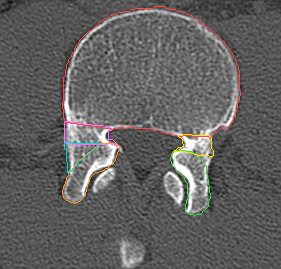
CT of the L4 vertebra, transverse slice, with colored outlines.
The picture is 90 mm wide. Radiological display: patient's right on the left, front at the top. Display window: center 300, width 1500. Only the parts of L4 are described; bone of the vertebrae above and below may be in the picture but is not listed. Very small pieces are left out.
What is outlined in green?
The left superior articular process of L4.
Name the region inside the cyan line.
The right lamina and pars region of L4.
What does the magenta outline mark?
The right pedicle of L4.
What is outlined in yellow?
The left pedicle of L4.
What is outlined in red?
The vertebral body of L4.
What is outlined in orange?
The right superior articular process of L4.